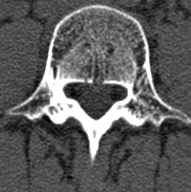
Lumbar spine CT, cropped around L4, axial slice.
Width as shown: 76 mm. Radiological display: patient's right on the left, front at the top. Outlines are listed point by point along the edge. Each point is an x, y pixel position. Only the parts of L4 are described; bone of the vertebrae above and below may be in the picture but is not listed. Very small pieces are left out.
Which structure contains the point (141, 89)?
The left pedicle of L4.
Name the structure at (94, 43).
The vertebral body of L4.
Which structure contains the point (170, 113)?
The left transverse process of L4.
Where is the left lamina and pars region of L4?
Outline (124, 98) (126, 101) (162, 101) (162, 108) (167, 120) (161, 127) (154, 127) (149, 123) (133, 127) (125, 120) (119, 120) (114, 123) (98, 147) (98, 144) (94, 142) (95, 119) (98, 120) (115, 101).
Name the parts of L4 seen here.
The vertebral body, both pedicles, both transverse processes, both laminae with the pars regions and the spinous process.